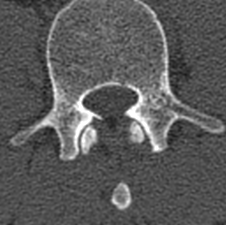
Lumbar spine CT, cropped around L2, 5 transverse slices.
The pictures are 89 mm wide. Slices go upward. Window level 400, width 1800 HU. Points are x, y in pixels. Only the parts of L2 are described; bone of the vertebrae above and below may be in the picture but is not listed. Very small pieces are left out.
Image 1, axial, parts of L2: right inferior articular process of L2 at (84, 144); left inferior articular process of L2 at (136, 135); spinous process of L2 at (121, 198).
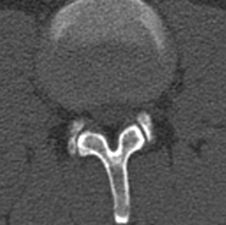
Image 2, axial, parts of L2: right lamina of L2 at (97, 145); left lamina of L2 at (127, 145); right inferior articular process of L2 at (79, 144); left inferior articular process of L2 at (139, 134); spinous process of L2 at (116, 171).
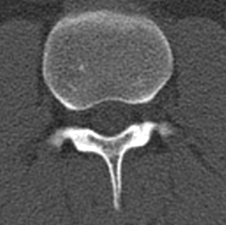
Image 3, axial, parts of L2: vertebral body of L2 at (90, 56); right lamina of L2 at (85, 140); left lamina of L2 at (136, 135); spinous process of L2 at (114, 164).
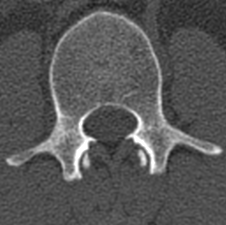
Image 4, axial, parts of L2: vertebral body of L2 at (105, 59); right pedicle of L2 at (64, 122); left pedicle of L2 at (153, 116); right transverse process of L2 at (18, 159); left transverse process of L2 at (182, 138); right superior articular process of L2 at (71, 163); left superior articular process of L2 at (157, 157); right lamina and pars region of L2 at (61, 142); left lamina and pars region of L2 at (166, 137).
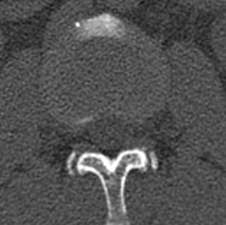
Image 5, axial, parts of L2: vertebral body of L2 at (105, 25); right superior articular process of L2 at (70, 158); left superior articular process of L2 at (152, 155).
On image 4 the right pedicle is about 11 mm wide and the left pedicle about 11 mm. On image 4 the pedicles lie about 21 mm apart. Midline anteroposterior diameter of the bony canal: about 14 mm. The vertebral body measures about 45 mm across at its waist and 37 mm from front to back.